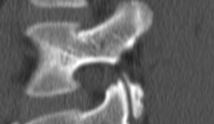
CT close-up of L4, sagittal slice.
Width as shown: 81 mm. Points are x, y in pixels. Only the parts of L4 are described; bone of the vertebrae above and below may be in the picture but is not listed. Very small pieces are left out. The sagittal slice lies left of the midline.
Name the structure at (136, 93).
The left inferior articular process of L4.
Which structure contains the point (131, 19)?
The left superior articular process of L4.
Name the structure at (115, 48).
The left lamina and pars region of L4.
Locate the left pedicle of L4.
(94, 45).